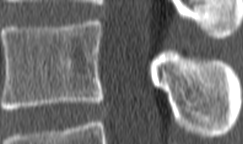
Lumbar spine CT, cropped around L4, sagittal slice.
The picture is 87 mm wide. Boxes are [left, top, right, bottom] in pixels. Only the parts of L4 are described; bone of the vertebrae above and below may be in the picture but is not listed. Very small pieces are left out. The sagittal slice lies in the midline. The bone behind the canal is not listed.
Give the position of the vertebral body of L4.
Box [0, 19, 105, 112].
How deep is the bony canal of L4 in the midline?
Midline anteroposterior diameter of the bony canal: about 18 mm.